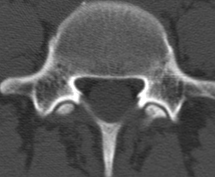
CT close-up of L4, 7 transverse slices.
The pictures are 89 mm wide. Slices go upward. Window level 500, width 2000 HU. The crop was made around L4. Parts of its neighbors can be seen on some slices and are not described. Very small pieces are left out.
Image 1, axial, parts of L4: both inferior articular processes.
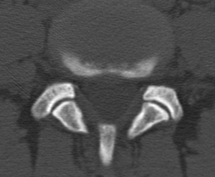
Image 2, axial, parts of L4: both laminae, both inferior articular processes and the spinous process.
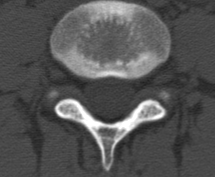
Image 3, axial, parts of L4: the vertebral body, both laminae and the spinous process.
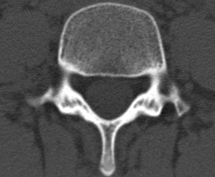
Image 4, axial, parts of L4: the vertebral body, both pedicles, both laminae with the pars regions and the spinous process.
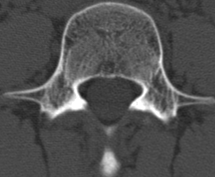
Image 5, axial, parts of L4: the vertebral body, both pedicles, both transverse processes, both superior articular processes and both laminae with the pars regions.
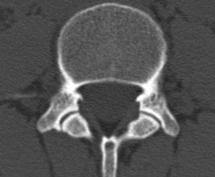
Image 6, axial, parts of L4: the vertebral body, both pedicles and both superior articular processes.
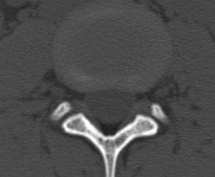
Image 7, axial, parts of L4: both superior articular processes.
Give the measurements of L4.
Summary: Widths on image 5: right pedicle about 13 mm, left pedicle about 12 mm. On image 5 the pedicles lie about 26 mm apart. Midline anteroposterior diameter of the bony canal: about 17 mm. The body is about 46 mm wide and 32 mm deep at mid-height.